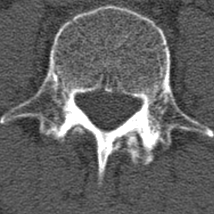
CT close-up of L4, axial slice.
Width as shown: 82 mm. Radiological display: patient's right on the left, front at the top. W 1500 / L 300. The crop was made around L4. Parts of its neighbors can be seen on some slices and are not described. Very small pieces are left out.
Findings: The slice cuts L4 through the vertebral body, both pedicles, both transverse processes, the left superior articular process, both laminae with the pars regions and the spinous process. On this slice the right pedicle is about 14 mm wide and the left pedicle about 13 mm.